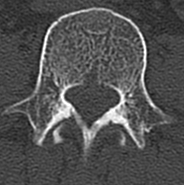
CT close-up of L4, three planes.
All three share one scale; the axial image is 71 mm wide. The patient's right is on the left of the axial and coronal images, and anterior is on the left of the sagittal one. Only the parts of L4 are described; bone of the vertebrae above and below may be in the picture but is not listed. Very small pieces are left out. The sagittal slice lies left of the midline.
Image 1, axial, parts of L4: the vertebral body, both pedicles, both transverse processes, both superior articular processes, both laminae with the pars regions and the spinous process.
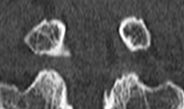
Image 2, coronal, parts of L4: both pedicles.
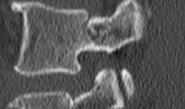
Image 3, sagittal, parts of L4: the vertebral body, the left pedicle, the left superior articular process, the left lamina and pars region and the left inferior articular process.
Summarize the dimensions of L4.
On image 1 the right pedicle is about 12 mm wide and the left pedicle about 11 mm. The interpedicular distance on image 1 is about 21 mm.